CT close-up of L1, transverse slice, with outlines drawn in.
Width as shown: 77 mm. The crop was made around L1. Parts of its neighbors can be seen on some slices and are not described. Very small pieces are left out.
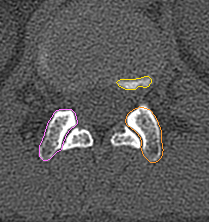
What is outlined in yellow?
The vertebral body of L1.
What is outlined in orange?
The left superior articular process of L1.
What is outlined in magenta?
The right superior articular process of L1.